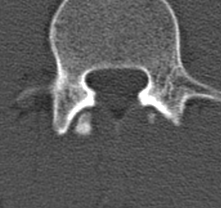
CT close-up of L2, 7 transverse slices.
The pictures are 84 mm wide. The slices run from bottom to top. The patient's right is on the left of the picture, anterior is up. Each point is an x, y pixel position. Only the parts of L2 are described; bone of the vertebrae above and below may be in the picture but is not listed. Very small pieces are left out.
Image 1, axial, parts of L2: right inferior articular process of L2 at (83, 125).
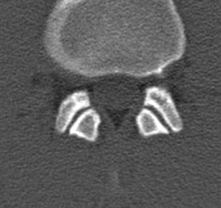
Image 2, axial, parts of L2: right lamina of L2 at (93, 133); left lamina of L2 at (141, 130); right inferior articular process of L2 at (79, 128); left inferior articular process of L2 at (147, 119).
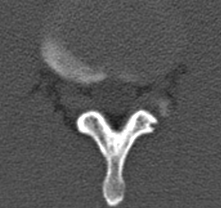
Image 3, axial, parts of L2: vertebral body of L2 at (53, 53); right lamina of L2 at (92, 123); left lamina of L2 at (140, 122); spinous process of L2 at (113, 187).
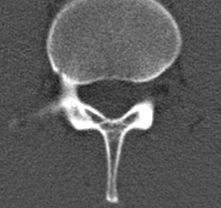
Image 4, axial, parts of L2: vertebral body of L2 at (137, 41); right pedicle of L2 at (69, 96); right lamina and pars region of L2 at (85, 117); left lamina of L2 at (140, 116); spinous process of L2 at (113, 151).
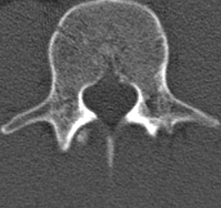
Image 5, axial, parts of L2: vertebral body of L2 at (93, 40); right pedicle of L2 at (61, 96); left pedicle of L2 at (160, 93); right transverse process of L2 at (39, 113); left transverse process of L2 at (187, 113); right superior articular process of L2 at (64, 137); right lamina and pars region of L2 at (58, 118); left lamina and pars region of L2 at (152, 116); spinous process of L2 at (110, 150).
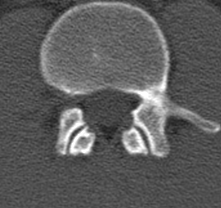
Image 6, axial, parts of L2: vertebral body of L2 at (99, 45); left pedicle of L2 at (160, 96); left transverse process of L2 at (208, 126); right superior articular process of L2 at (71, 119); left superior articular process of L2 at (148, 120); left lamina and pars region of L2 at (165, 110).
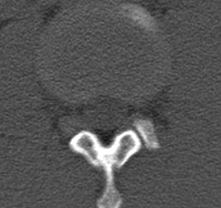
Image 7, axial, parts of L2: vertebral body of L2 at (138, 15); left superior articular process of L2 at (146, 128).
On image 5 the right pedicle is about 13 mm wide and the left pedicle about 12 mm. On image 5 the pedicles lie about 20 mm apart. The vertebral body measures about 47 mm across at its waist and 30 mm from front to back.